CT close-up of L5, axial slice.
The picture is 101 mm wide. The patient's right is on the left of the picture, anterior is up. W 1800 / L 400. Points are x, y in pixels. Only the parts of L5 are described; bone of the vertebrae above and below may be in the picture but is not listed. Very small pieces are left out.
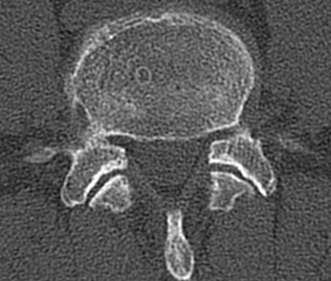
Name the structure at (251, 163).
The left superior articular process of L5.
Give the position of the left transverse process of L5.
(288, 144).
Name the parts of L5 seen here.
The vertebral body, both pedicles, both transverse processes, both superior articular processes and both laminae with the pars regions.